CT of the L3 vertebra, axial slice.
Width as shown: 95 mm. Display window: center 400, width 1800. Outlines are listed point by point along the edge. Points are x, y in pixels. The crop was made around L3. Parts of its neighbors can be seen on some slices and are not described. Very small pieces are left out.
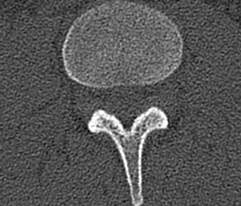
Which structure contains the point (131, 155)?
The spinous process of L3.
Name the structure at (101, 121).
The right lamina of L3.
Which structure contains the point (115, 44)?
The vertebral body of L3.
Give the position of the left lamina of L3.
Outline 151,106 157,106 165,111 169,120 167,129 150,134 144,145 131,145 129,137 130,127 135,118.
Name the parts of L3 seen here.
The vertebral body, both laminae and the spinous process.